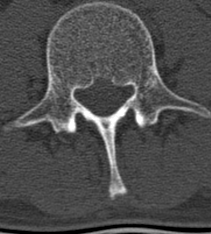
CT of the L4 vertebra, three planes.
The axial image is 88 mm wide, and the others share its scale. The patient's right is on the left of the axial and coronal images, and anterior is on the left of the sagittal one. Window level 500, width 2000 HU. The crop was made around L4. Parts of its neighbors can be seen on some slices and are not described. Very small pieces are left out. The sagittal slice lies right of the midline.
Image 1, axial, parts of L4: the vertebral body, both pedicles, both transverse processes, both laminae with the pars regions and the spinous process.
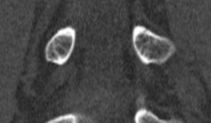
Image 2, coronal, parts of L4: both pedicles and the left transverse process.
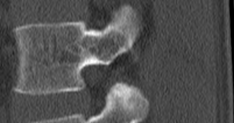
Image 3, sagittal, parts of L4: the vertebral body, the right pedicle, the right superior articular process and the right lamina and pars region.
Summary: Width of the right pedicle on image 1: about 12 mm. The bony canal measures about 12 mm from front to back in the midline.